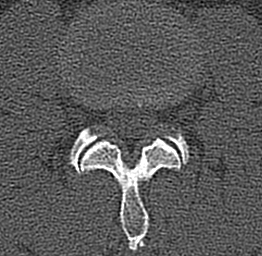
CT of the L2 vertebra, transverse slice.
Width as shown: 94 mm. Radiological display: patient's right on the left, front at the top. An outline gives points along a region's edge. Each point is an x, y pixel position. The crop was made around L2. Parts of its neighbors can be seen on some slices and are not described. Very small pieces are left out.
The slice cuts L2 through both laminae, both inferior articular processes and the spinous process.
The right lamina of L2 is at outline 104,140 110,140 123,151 125,164 130,169 134,167 134,182 118,182 108,172 97,169.
Left lamina of L2: outline 156,138 163,140 161,155 168,169 160,170 148,181 134,182 134,166 140,157 141,147 150,144.
Position of the right inferior articular process of L2: outline 97,141 103,141 103,148 97,169 78,175 75,166 80,162 80,158.
The left inferior articular process of L2 is at outline 163,141 173,146 179,153 182,161 180,171 170,170 165,166 161,156.
The spinous process of L2 is at outline 120,182 139,183 140,192 150,216 149,232 144,240 145,246 136,252 128,249 128,242 119,220.